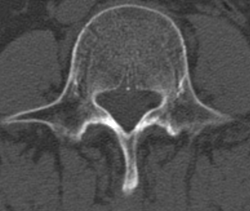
CT of the L4 vertebra, axial slice.
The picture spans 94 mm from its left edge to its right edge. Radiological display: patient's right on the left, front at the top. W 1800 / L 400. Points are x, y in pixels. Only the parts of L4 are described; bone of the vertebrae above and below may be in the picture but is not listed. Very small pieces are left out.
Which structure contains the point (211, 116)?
The left transverse process of L4.
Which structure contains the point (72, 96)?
The right pedicle of L4.
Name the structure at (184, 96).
The left pedicle of L4.
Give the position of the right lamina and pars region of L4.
(66, 122).
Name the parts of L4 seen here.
The vertebral body, both pedicles, both transverse processes, both laminae with the pars regions and the spinous process.
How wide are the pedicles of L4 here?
On this slice the right pedicle is about 13 mm wide and the left pedicle about 13 mm.